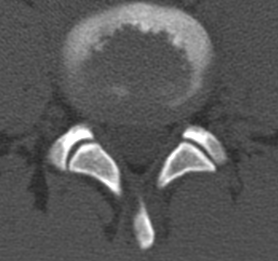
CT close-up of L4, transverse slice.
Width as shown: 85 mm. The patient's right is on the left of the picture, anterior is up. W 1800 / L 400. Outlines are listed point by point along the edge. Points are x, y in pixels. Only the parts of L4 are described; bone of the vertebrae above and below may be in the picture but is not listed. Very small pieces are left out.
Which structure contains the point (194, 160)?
The left inferior articular process of L4.
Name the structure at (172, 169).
The left lamina of L4.
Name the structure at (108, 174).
The right lamina of L4.
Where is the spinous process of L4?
Outline (143, 205) (155, 229) (155, 242) (145, 250) (140, 248) (133, 229) (134, 217).
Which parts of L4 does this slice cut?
The vertebral body, both laminae, both inferior articular processes and the spinous process.